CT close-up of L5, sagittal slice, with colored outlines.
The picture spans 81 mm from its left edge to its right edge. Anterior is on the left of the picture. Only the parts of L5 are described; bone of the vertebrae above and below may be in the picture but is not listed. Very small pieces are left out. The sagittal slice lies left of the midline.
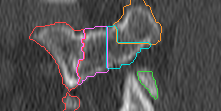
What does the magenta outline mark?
The left pedicle of L5.
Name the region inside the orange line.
The left superior articular process of L5.
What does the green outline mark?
The left inferior articular process of L5.
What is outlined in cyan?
The left lamina and pars region of L5.
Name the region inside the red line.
The vertebral body of L5.